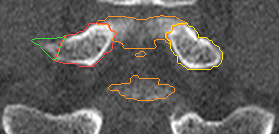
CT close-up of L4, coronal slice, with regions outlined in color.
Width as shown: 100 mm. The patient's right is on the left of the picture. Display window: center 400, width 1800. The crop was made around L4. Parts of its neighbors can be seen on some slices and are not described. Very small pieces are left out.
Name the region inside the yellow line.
The left pedicle of L4.
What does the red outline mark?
The right pedicle of L4.
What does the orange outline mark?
The vertebral body of L4.
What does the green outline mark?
The right transverse process of L4.